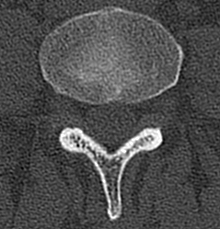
CT of the L4 vertebra, transverse slice.
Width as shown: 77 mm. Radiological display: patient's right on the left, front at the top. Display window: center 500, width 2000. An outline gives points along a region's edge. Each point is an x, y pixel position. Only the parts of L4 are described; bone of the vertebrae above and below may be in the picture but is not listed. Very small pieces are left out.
- Of L4, the slice shows the vertebral body, both laminae and the spinous process.
Position of the vertebral body of L4: outline 109,4 156,18 184,46 175,88 139,104 92,106 57,94 43,80 36,51 44,36 69,17.
Position of the right lamina of L4: outline 63,126 82,128 112,151 111,169 97,172 84,155 65,152 57,142.
Position of the left lamina of L4: outline 157,126 162,127 164,134 164,141 158,149 138,154 124,169 111,169 112,151 141,129.
Spinous process of L4: outline 110,169 124,169 122,179 123,209 120,217 115,221 109,219 103,187 98,175 98,172.